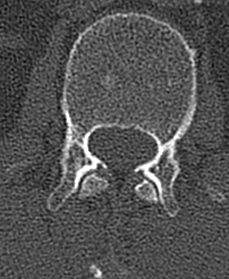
CT of the L2 vertebra, transverse slice.
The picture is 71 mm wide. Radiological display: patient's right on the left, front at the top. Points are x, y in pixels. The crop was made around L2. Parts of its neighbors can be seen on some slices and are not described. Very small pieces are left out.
Parts of L2 on this slice: the vertebral body, both pedicles, the left transverse process, both superior articular processes and both laminae with the pars regions.
Vertebral body of L2: (130, 70).
The right pedicle of L2 is at (73, 138).
Left pedicle of L2: (165, 149).
The left transverse process of L2 is at (217, 195).
Position of the right superior articular process of L2: (82, 163).
The left superior articular process of L2 is at (160, 171).
Right lamina and pars region of L2: (66, 155).
Position of the left lamina and pars region of L2: (176, 166).